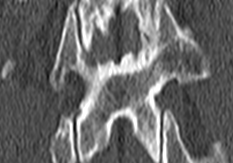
CT of the L1 vertebra, coronal slice.
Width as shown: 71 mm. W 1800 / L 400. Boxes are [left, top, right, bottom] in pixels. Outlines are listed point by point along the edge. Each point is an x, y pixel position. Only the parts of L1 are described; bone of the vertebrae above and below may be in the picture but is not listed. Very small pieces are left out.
Of L1, the slice shows both transverse processes, both superior articular processes, both laminae with the pars regions and both inferior articular processes.
Position of the right transverse process of L1: box [2, 61, 13, 79].
The left transverse process of L1 is at outline 185,28 209,59 211,75 208,78 197,78 191,47 182,34.
Right superior articular process of L1: box [57, 1, 84, 62].
The left superior articular process of L1 is at box [144, 0, 179, 53].
The right lamina and pars region of L1 is at box [49, 52, 121, 152].
Position of the left lamina and pars region of L1: box [121, 28, 197, 143].
The right inferior articular process of L1 is at box [75, 115, 97, 162].
Left inferior articular process of L1: box [143, 112, 162, 158].